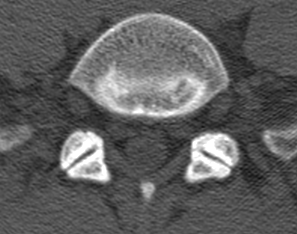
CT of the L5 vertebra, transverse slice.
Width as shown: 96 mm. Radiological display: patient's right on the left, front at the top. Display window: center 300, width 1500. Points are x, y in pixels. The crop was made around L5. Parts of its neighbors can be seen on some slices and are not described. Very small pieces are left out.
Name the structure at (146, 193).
The spinous process of L5.
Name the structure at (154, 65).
The vertebral body of L5.
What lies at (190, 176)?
The left lamina of L5.
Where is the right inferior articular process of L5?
(83, 168).
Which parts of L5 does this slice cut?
The vertebral body, both laminae, both inferior articular processes and the spinous process.